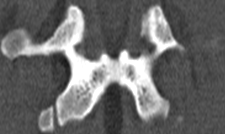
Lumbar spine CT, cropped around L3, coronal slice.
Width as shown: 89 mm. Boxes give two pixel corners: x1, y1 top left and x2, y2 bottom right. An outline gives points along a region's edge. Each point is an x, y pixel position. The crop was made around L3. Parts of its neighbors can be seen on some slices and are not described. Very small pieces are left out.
Right transverse process of L3: box x1=0 y1=27 x2=41 y2=58.
Position of the right superior articular process of L3: box x1=54 y1=4 x2=85 y2=44.
Left superior articular process of L3: box x1=145 y1=4 x2=173 y2=43.
Right lamina and pars region of L3: outline 54,34 61,43 65,44 83,40 77,49 90,60 96,59 102,51 116,59 117,83 113,83 107,89 86,118 79,116 66,98 58,98 66,87 70,76 69,64 64,55 61,53 50,56 38,55 41,43.
Position of the left lamina and pars region of L3: outline 174,36 184,49 169,49 153,64 153,79 160,97 141,118 135,109 133,96 116,82 116,58 121,50 128,50 134,57 138,57 142,52 151,54 154,47 149,37 166,43.
Right inferior articular process of L3: box x1=54 y1=97 x2=82 y2=128.
Position of the left inferior articular process of L3: box x1=142 y1=96 x2=170 y2=121.
The slice cuts L3 through the right transverse process, both superior articular processes, both laminae with the pars regions and both inferior articular processes.